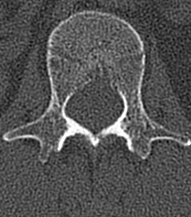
CT close-up of L1, axial slice.
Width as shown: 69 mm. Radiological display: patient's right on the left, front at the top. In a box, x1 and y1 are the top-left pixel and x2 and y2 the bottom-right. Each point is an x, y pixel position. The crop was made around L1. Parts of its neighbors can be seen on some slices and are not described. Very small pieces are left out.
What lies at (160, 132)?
The left transverse process of L1.
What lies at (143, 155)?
The left superior articular process of L1.
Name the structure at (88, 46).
The vertebral body of L1.
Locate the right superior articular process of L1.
Box x1=39 y1=142 x2=64 y2=163.
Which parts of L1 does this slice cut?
The vertebral body, both pedicles, both transverse processes, both superior articular processes and both laminae with the pars regions.
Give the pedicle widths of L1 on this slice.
Widths on this slice: right pedicle about 6 mm, left pedicle about 7 mm.